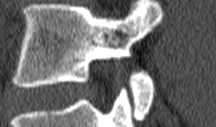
CT close-up of L4, sagittal slice.
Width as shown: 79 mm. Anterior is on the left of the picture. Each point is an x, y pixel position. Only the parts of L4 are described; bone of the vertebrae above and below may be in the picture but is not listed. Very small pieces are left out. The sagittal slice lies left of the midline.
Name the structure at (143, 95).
The left inferior articular process of L4.
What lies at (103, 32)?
The left pedicle of L4.
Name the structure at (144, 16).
The left superior articular process of L4.
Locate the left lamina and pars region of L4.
(125, 41); (137, 76).